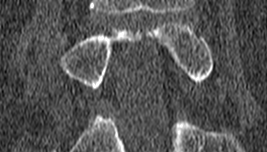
CT of the L3 vertebra, coronal slice.
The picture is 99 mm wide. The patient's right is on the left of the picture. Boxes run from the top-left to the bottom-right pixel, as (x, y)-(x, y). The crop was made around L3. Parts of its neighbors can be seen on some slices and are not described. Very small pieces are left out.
Parts of L3 on this slice: the vertebral body, both pedicles and the right transverse process. On this slice the right pedicle is about 17 mm wide and the left pedicle about 14 mm. The interpedicular distance on this slice is about 26 mm.
The vertebral body of L3 is at box (105, 20)-(197, 53).
Position of the right pedicle of L3: box (65, 34)-(112, 90).
The left pedicle of L3 is at box (172, 34)-(215, 84).
Position of the right transverse process of L3: box (58, 51)-(66, 72).